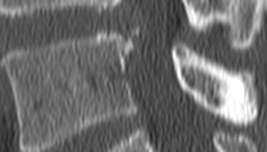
CT close-up of L5, sagittal slice.
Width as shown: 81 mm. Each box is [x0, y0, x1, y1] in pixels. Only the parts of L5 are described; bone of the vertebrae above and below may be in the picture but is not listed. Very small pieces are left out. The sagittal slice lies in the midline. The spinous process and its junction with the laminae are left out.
Parts of L5 on this slice: the vertebral body. Body height: about 34 mm anterior, 28 mm central, 29 mm posterior. Midline anteroposterior diameter of the bony canal: about 14 mm.
{"vertebral body of L5": "box [0, 25, 139, 151]"}